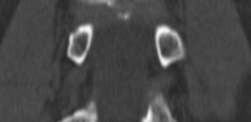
CT of the L3 vertebra, coronal slice.
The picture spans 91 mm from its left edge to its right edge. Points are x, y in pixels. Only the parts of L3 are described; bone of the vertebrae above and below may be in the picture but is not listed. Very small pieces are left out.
- The slice cuts L3 through the vertebral body and both pedicles.
- Widths on this slice: right pedicle about 9 mm, left pedicle about 11 mm.
- On this slice the pedicles lie about 22 mm apart.
Vertebral body of L3: (124, 16).
The right pedicle of L3 is at (79, 43).
The left pedicle of L3 is at (169, 47).